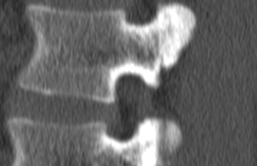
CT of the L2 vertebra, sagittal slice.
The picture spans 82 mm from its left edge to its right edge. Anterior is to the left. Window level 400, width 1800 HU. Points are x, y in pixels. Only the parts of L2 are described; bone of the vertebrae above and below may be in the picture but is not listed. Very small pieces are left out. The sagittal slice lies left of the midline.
- Of L2, the slice shows the vertebral body, the left pedicle, the left superior articular process, the left lamina and pars region and the left inferior articular process.
Vertebral body of L2: (76, 53).
The left pedicle of L2 is at (131, 54).
Position of the left superior articular process of L2: (172, 27).
Left lamina and pars region of L2: (155, 60).
The left inferior articular process of L2 is at (173, 136).